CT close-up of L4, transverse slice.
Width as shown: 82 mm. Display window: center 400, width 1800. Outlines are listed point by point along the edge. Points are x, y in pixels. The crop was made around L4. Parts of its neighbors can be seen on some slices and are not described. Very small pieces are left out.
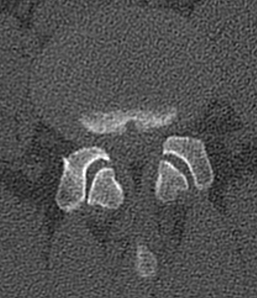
Findings: Of L4, the slice shows both laminae, both inferior articular processes and the spinous process.
The right lamina of L4 is at outline 115,176 125,189 124,204 116,210 101,209 98,206 110,192.
The left lamina of L4 is at outline 157,172 163,181 177,193 172,202 160,202 155,197 153,184.
Right inferior articular process of L4: outline 101,165 113,167 116,176 107,198 98,206 90,207 86,204 87,191 92,175.
The left inferior articular process of L4 is at outline 161,159 173,161 188,175 189,191 177,194 163,182 158,172 158,163.
The spinous process of L4 is at outline 137,240 157,258 155,275 149,278 140,277 133,266 133,252.